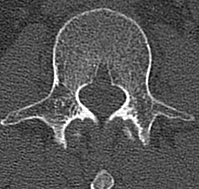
Lumbar spine CT, cropped around L3, three planes.
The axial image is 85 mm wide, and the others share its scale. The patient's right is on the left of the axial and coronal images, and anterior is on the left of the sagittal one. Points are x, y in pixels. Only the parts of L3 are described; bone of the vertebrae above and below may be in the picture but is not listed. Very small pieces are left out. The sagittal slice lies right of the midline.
Image 1, axial, parts of L3: vertebral body of L3 at (100, 45); right pedicle of L3 at (58, 91); left pedicle of L3 at (144, 95); right transverse process of L3 at (34, 111); left transverse process of L3 at (164, 110); right superior articular process of L3 at (59, 125); left superior articular process of L3 at (143, 131); right lamina and pars region of L3 at (54, 108); left lamina and pars region of L3 at (129, 111).
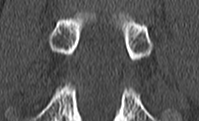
Image 2, coronal, parts of L3: vertebral body of L3 at (125, 22); right pedicle of L3 at (63, 39); left pedicle of L3 at (138, 44).
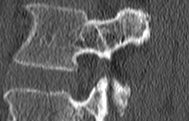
Image 3, sagittal, parts of L3: vertebral body of L3 at (55, 40); right pedicle of L3 at (92, 41); right superior articular process of L3 at (130, 25); right lamina and pars region of L3 at (108, 46); right inferior articular process of L3 at (120, 92).
On image 1 the right pedicle is about 12 mm wide and the left pedicle about 11 mm. On image 1 the pedicles lie about 19 mm apart.